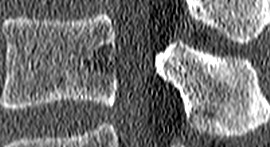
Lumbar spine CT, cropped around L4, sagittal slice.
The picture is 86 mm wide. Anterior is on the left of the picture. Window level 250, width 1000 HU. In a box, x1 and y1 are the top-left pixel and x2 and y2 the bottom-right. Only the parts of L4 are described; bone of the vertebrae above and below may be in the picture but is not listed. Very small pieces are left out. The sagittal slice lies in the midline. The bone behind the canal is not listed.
Findings: Parts of L4 on this slice: the vertebral body.
Position of the vertebral body of L4: box x1=0 y1=12 x2=119 y2=110.